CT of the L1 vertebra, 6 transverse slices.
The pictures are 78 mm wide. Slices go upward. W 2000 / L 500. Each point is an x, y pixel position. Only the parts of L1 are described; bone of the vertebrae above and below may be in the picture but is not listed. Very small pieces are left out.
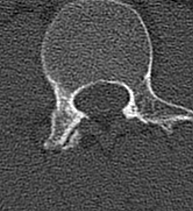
Image 1, axial, parts of L1: right inferior articular process of L1 at (74, 139).
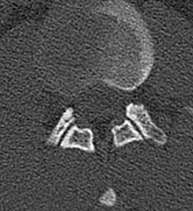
Image 2, axial, parts of L1: right lamina of L1 at (83, 140); left lamina of L1 at (119, 138); right inferior articular process of L1 at (67, 139); left inferior articular process of L1 at (132, 133); spinous process of L1 at (108, 198).
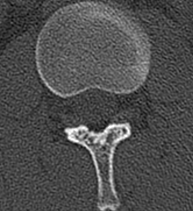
Image 3, axial, parts of L1: vertebral body of L1 at (85, 46); right lamina of L1 at (82, 135); left lamina of L1 at (114, 133); spinous process of L1 at (107, 198).
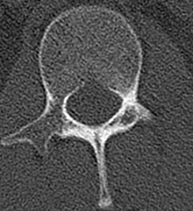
Image 4, axial, parts of L1: vertebral body of L1 at (82, 45); right pedicle of L1 at (53, 105); left pedicle of L1 at (129, 100); right transverse process of L1 at (23, 134); right lamina and pars region of L1 at (45, 127); left lamina and pars region of L1 at (121, 121); spinous process of L1 at (105, 200).
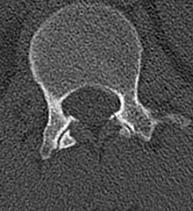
Image 5, axial, parts of L1: vertebral body of L1 at (84, 44); right pedicle of L1 at (54, 106); left pedicle of L1 at (131, 98); left transverse process of L1 at (182, 121); right superior articular process of L1 at (58, 124); left superior articular process of L1 at (127, 119); left lamina and pars region of L1 at (145, 116).
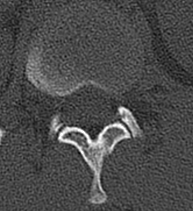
Image 6, axial, parts of L1: vertebral body of L1 at (103, 84); right superior articular process of L1 at (56, 125); left superior articular process of L1 at (129, 119).
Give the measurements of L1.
Summary: Widths on image 5: right pedicle about 6 mm, left pedicle about 9 mm. On image 5 the pedicles lie about 23 mm apart. Midline anteroposterior diameter of the bony canal: about 15 mm. The vertebral body measures about 44 mm across at its waist and 32 mm from front to back.